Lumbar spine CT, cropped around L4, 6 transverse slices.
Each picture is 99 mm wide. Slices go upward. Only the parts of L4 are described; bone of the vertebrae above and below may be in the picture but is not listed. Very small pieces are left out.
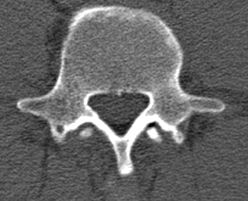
Image 1, axial, parts of L4: both inferior articular processes.
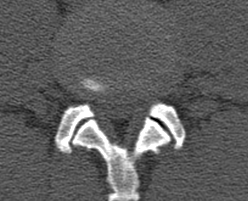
Image 2, axial, parts of L4: both laminae, both inferior articular processes and the spinous process.
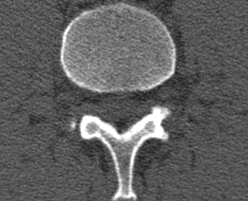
Image 3, axial, parts of L4: the vertebral body, both laminae and the spinous process.
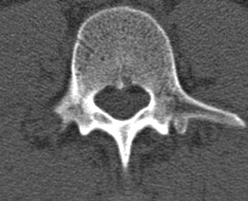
Image 4, axial, parts of L4: the vertebral body, both pedicles, the left transverse process, both laminae with the pars regions and the spinous process.
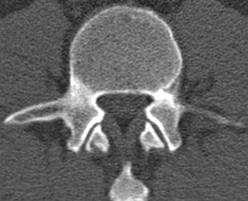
Image 5, axial, parts of L4: the vertebral body, both pedicles, both transverse processes, both superior articular processes and both laminae with the pars regions.
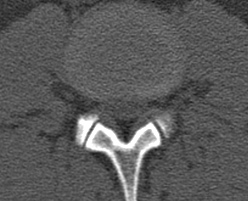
Image 6, axial, parts of L4: both superior articular processes.
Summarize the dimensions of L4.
On image 4 the right pedicle is about 12 mm wide and the left pedicle about 13 mm. The interpedicular distance on image 4 is about 21 mm. Midline anteroposterior diameter of the bony canal: about 12 mm. The vertebral body measures about 42 mm across at its waist and 33 mm from front to back.